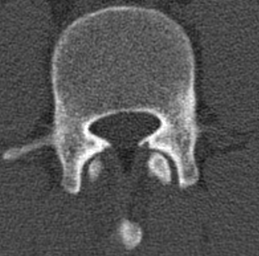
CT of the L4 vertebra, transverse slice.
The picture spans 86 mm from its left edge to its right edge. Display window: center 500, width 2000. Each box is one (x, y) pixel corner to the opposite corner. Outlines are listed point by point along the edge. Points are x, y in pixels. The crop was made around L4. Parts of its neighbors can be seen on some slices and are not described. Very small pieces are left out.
Vertebral body of L4: box (50, 5) to (196, 120).
Position of the right pedicle of L4: box (49, 109) to (97, 138).
Left pedicle of L4: box (156, 101) to (199, 130).
The right transverse process of L4 is at box (2, 135) to (49, 160).
Position of the right superior articular process of L4: box (61, 139) to (102, 195).
Left superior articular process of L4: box (145, 129) to (200, 189).
Position of the right lamina and pars region of L4: outline 92,134 109,140 112,146 101,152 101,139 86,140 71,148 60,163 54,149 49,146 49,138 54,135.
Position of the left lamina and pars region of L4: outline 194,128 200,128 195,152 181,136 171,130 192,130.
Of L4, the slice shows the vertebral body, both pedicles, the right transverse process, both superior articular processes and both laminae with the pars regions. On this slice the right pedicle is about 13 mm wide and the left pedicle about 12 mm. On this slice the pedicles lie about 22 mm apart.